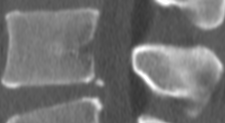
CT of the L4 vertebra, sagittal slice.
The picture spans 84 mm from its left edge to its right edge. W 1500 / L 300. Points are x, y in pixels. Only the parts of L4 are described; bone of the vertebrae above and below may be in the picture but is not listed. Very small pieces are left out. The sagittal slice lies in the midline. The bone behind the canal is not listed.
The slice cuts L4 through the vertebral body. The body is about 29 mm high at the front, 26 mm centrally and 29 mm at the back. Midline anteroposterior diameter of the bony canal: about 14 mm.
Position of the vertebral body of L4: (44, 48).